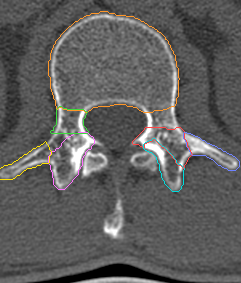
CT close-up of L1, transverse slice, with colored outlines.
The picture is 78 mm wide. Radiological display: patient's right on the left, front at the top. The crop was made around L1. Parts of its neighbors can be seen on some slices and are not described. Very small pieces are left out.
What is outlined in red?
The left lamina and pars region of L1.
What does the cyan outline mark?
The left superior articular process of L1.
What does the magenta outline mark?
The right superior articular process of L1.
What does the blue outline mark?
The left transverse process of L1.
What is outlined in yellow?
The right transverse process of L1.
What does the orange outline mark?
The vertebral body of L1.
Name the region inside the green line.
The right pedicle of L1.